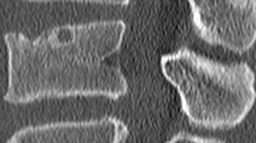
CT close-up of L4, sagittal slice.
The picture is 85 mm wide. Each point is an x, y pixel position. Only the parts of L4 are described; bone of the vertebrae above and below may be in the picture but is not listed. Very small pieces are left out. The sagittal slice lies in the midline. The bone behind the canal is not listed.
Vertebral body of L4: (79, 59).
Of L4, the slice shows the vertebral body.